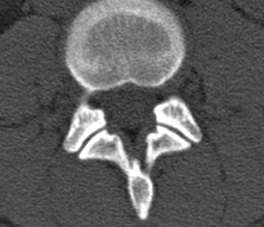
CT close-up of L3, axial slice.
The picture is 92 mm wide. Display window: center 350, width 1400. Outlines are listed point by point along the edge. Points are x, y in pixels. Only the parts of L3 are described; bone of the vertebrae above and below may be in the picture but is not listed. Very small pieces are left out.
Right lamina of L3: outline 110,134 117,134 122,139 129,160 137,161 138,172 119,168 113,162 99,160 108,143.
Position of the left lamina of L3: outline 155,130 172,152 162,155 153,165 148,165 145,159 147,148 145,137.
The right inferior articular process of L3 is at outline 105,127 110,135 101,157 93,161 80,161 78,154 86,142.
The left inferior articular process of L3 is at outline 158,124 176,131 192,146 186,151 173,152 156,131.
Spinous process of L3: outline 121,168 148,173 154,183 150,215 144,221 137,217 130,203 127,177.
The slice cuts L3 through both laminae, both inferior articular processes and the spinous process.